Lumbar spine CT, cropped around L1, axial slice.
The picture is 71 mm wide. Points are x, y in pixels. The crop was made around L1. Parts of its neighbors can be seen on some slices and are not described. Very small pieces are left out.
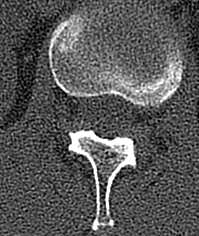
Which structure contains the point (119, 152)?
The left lamina of L1.
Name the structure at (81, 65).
The vertebral body of L1.
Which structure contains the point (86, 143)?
The right lamina of L1.
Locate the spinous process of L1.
(103, 177).
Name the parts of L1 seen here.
The vertebral body, both laminae and the spinous process.